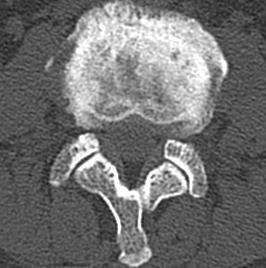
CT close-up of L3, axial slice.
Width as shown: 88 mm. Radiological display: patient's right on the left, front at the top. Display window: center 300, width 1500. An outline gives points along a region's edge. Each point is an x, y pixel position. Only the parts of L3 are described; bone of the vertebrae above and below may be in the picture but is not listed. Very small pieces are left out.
Vertebral body of L3: outline (113, 0) (179, 13) (163, 22) (188, 31) (193, 26) (184, 18) (193, 18) (217, 39) (228, 73) (217, 85) (220, 70) (215, 69) (205, 113) (175, 120) (161, 113) (117, 119) (121, 107) (74, 112) (65, 92) (74, 49) (66, 40) (83, 13).
Right lamina of L3: outline (103, 156) (117, 168) (123, 183) (133, 189) (132, 204) (108, 207) (100, 197) (81, 189) (80, 183) (97, 168).
Left lamina of L3: outline (163, 163) (167, 178) (178, 196) (164, 200) (157, 207) (132, 204) (133, 189) (139, 188) (147, 173).
Position of the right inferior articular process of L3: outline (94, 152) (101, 152) (103, 161) (80, 186) (74, 180) (75, 171).
The left inferior articular process of L3 is at outline (170, 161) (180, 169) (186, 179) (187, 190) (183, 195) (177, 194) (167, 179) (163, 163).
Position of the spinous process of L3: outline (119, 204) (156, 207) (144, 217) (152, 258) (138, 267) (130, 267) (118, 259) (116, 223) (108, 206).
- Of L3, the slice shows the vertebral body, both laminae, both inferior articular processes and the spinous process.